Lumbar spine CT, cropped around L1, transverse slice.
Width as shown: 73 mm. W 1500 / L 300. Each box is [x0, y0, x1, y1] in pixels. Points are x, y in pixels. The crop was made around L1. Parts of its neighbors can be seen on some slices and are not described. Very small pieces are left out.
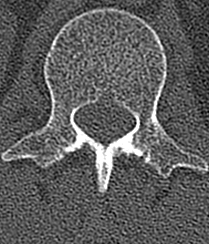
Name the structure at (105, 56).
The vertebral body of L1.
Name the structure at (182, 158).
The left transverse process of L1.
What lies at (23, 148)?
The right transverse process of L1.
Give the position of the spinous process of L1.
Box [95, 164, 114, 195].
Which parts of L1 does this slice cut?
The vertebral body, both pedicles, both transverse processes, the right superior articular process, both laminae with the pars regions and the spinous process.
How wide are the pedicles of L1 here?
Widths on this slice: right pedicle about 9 mm, left pedicle about 8 mm.